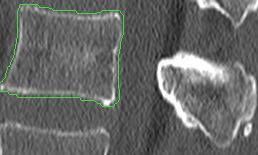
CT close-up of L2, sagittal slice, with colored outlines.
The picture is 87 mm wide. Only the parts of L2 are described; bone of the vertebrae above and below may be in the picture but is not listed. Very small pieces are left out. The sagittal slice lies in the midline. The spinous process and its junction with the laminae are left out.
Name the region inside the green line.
The vertebral body of L2.